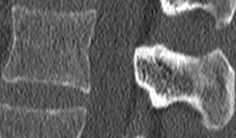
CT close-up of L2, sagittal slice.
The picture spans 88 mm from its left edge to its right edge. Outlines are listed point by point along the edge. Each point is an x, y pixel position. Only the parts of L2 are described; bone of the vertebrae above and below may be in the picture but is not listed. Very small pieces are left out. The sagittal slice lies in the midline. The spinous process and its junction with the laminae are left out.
Position of the vertebral body of L2: outline 13,3 48,12 77,12 90,6 98,10 90,94 62,85 1,80 11,47.
Of L2, the slice shows the vertebral body. Body height: about 30 mm anterior, 28 mm central, 32 mm posterior.